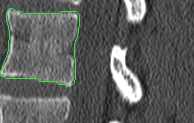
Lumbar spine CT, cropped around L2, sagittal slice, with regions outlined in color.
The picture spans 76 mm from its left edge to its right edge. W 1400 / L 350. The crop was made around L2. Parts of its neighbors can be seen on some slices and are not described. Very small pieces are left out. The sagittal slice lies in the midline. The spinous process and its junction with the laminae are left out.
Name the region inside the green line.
The vertebral body of L2.